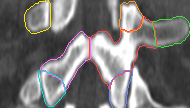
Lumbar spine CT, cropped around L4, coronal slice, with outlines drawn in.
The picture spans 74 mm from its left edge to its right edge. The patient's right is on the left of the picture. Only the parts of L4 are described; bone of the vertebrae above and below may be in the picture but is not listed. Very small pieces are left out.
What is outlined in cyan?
The right inferior articular process of L4.
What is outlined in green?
The left transverse process of L4.
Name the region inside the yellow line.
The right superior articular process of L4.
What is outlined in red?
The left lamina and pars region of L4.
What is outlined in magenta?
The right lamina and pars region of L4.
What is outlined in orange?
The left superior articular process of L4.
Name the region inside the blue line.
The left inferior articular process of L4.